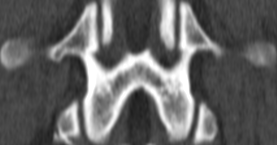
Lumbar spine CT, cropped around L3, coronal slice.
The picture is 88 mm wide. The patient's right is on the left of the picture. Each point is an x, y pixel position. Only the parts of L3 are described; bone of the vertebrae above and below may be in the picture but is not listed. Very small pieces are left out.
Right transverse process of L3: (14, 52).
Left transverse process of L3: (263, 54).
The right superior articular process of L3 is at (85, 33).
Position of the left superior articular process of L3: (190, 33).
The right lamina and pars region of L3 is at (112, 87).
Left lamina and pars region of L3: (167, 87).
The right inferior articular process of L3 is at (96, 127).
The left inferior articular process of L3 is at (180, 123).
Parts of L3 on this slice: both transverse processes, both superior articular processes, both laminae with the pars regions and both inferior articular processes.